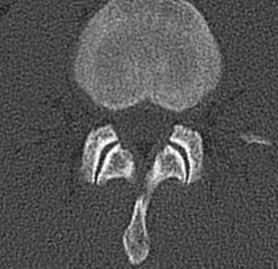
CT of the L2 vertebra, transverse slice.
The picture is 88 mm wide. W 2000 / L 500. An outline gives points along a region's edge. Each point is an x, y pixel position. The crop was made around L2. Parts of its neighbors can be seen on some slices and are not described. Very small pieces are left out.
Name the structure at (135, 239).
The spinous process of L2.
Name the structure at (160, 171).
The left lamina of L2.
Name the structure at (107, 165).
The right inferior articular process of L2.
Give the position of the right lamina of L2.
Outline 122,147 134,154 134,183 123,179 108,181.